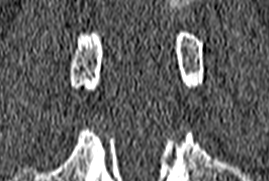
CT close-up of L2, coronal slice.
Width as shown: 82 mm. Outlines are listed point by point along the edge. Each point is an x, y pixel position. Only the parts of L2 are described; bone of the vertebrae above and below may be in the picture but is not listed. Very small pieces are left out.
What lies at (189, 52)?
The left pedicle of L2.
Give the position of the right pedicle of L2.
Outline 80,33 98,33 102,42 101,81 94,91 72,89 69,84 69,63.
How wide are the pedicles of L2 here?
Widths on this slice: right pedicle about 10 mm, left pedicle about 9 mm.